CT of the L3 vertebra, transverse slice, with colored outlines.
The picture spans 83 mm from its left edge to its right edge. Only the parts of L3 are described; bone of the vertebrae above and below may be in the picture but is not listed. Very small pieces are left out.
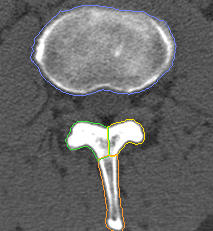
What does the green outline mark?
The right lamina of L3.
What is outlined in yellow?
The left lamina of L3.
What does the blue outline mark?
The vertebral body of L3.
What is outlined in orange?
The spinous process of L3.